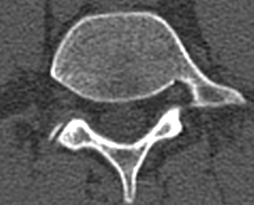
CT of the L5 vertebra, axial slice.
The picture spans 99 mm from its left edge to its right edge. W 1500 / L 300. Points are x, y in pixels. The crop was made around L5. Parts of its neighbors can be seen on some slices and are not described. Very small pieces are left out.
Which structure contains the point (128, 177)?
The spinous process of L5.
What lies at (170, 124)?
The left lamina and pars region of L5.
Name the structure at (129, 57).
The vertebral body of L5.
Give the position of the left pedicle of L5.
(198, 86).
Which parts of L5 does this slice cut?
The vertebral body, the left pedicle, the left transverse process, the right lamina, the left lamina and pars region and the spinous process.